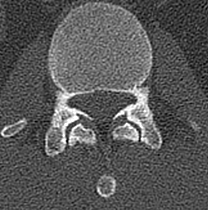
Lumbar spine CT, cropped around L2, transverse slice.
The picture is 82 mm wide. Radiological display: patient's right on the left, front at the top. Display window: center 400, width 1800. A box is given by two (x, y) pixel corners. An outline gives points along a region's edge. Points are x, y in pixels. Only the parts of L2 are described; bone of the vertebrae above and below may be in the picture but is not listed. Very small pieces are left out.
Of L2, the slice shows the vertebral body, both pedicles, the right transverse process, both superior articular processes and the right lamina and pars region.
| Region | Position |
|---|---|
| vertebral body of L2 | box (47, 1)-(153, 97) |
| right pedicle of L2 | box (55, 93)-(72, 109) |
| left pedicle of L2 | box (130, 89)-(149, 104) |
| right transverse process of L2 | box (0, 118)-(29, 138) |
| right superior articular process of L2 | box (44, 107)-(88, 157) |
| left superior articular process of L2 | outline (132, 103) (141, 104) (151, 113) (163, 141) (158, 152) (141, 141) (140, 130) (134, 124) (124, 116) (115, 117) (119, 110) |
| right lamina and pars region of L2 | outline (65, 106) (67, 106) (67, 108) (59, 110) (56, 113) (55, 116) (53, 118) (52, 126) (45, 137) (45, 133) (49, 127) (49, 124) (51, 122) (51, 116) (54, 111) (54, 109) (58, 109) (60, 107) (64, 107) |